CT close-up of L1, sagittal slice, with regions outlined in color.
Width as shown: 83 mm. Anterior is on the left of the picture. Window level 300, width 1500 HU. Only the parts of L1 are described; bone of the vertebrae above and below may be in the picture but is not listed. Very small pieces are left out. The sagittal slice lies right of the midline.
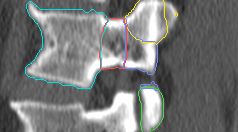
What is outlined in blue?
The right lamina and pars region of L1.
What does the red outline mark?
The right pedicle of L1.
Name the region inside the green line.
The right inferior articular process of L1.
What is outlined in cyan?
The vertebral body of L1.
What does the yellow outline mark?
The right superior articular process of L1.